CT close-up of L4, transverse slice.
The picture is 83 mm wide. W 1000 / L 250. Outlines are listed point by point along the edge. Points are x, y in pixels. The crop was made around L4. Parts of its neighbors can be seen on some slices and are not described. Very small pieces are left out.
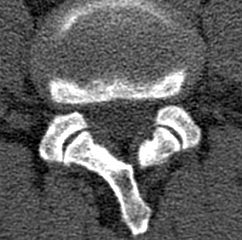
Parts of L4 on this slice: both laminae, both inferior articular processes and the spinous process.
Position of the right lamina of L4: outline 91,137 105,145 115,157 127,162 128,180 119,180 108,185 95,173 90,173 80,166.
Left lamina of L4, in 2 parts: outline 127,163 132,164 134,167 136,173 135,179 128,179; outline 155,132 161,146 171,154 170,161 159,167 141,168 138,165 138,147 145,140 149,140.
The right inferior articular process of L4 is at outline 81,131 87,131 92,136 80,165 62,165 58,162 60,155.
The left inferior articular process of L4 is at outline 157,128 170,130 180,140 183,151 173,156 168,154 155,138.
Spinous process of L4: outline 134,178 151,208 148,230 140,235 132,235 121,221 120,208 109,185.